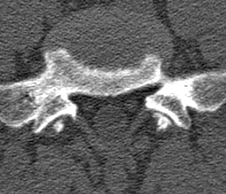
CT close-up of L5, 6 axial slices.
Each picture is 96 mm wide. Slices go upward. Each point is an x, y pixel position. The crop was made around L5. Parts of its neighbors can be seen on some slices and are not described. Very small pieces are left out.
Image 1, axial, parts of L5: right inferior articular process of L5 at (59, 126); left inferior articular process of L5 at (162, 123).
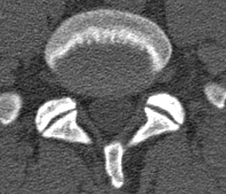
Image 2, axial, parts of L5: vertebral body of L5 at (102, 26); right lamina of L5 at (75, 135); left lamina of L5 at (145, 132); right inferior articular process of L5 at (58, 129); left inferior articular process of L5 at (163, 124); spinous process of L5 at (113, 156).
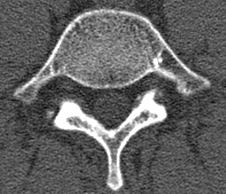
Image 3, axial, parts of L5: vertebral body of L5 at (102, 48); right pedicle of L5 at (46, 74); left pedicle of L5 at (173, 70); right transverse process of L5 at (18, 94); left transverse process of L5 at (201, 82); right lamina and pars region of L5 at (71, 117); left lamina and pars region of L5 at (148, 110); spinous process of L5 at (114, 180).
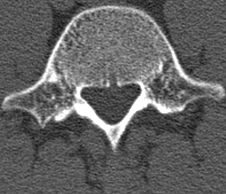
Image 4, axial, parts of L5: vertebral body of L5 at (106, 46); right pedicle of L5 at (51, 82); left pedicle of L5 at (167, 81); right transverse process of L5 at (24, 100); left transverse process of L5 at (194, 89); right lamina and pars region of L5 at (58, 108); left lamina and pars region of L5 at (165, 103); spinous process of L5 at (114, 141).
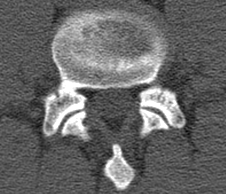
Image 5, axial, parts of L5: vertebral body of L5 at (96, 48); right pedicle of L5 at (66, 85); right superior articular process of L5 at (57, 107); left superior articular process of L5 at (164, 100).
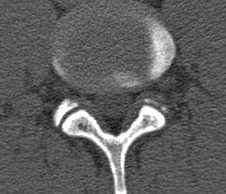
Image 6, axial, parts of L5: right superior articular process of L5 at (65, 105); left superior articular process of L5 at (147, 100).
Midline anteroposterior diameter of the bony canal: about 15 mm. The body is about 57 mm wide and 35 mm deep at mid-height.